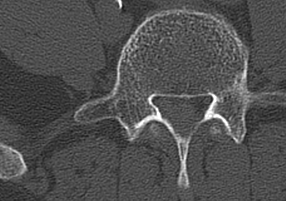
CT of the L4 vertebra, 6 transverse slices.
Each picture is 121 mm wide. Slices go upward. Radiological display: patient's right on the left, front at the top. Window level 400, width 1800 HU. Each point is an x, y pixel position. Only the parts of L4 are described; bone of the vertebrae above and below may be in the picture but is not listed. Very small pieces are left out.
Image 1, axial, parts of L4: right inferior articular process of L4 at (155, 128); left inferior articular process of L4 at (215, 128).
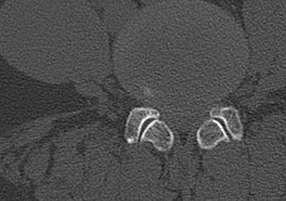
Image 2, axial, parts of L4: right lamina of L4 at (164, 140); left lamina of L4 at (206, 140); right inferior articular process of L4 at (151, 130); left inferior articular process of L4 at (221, 135).
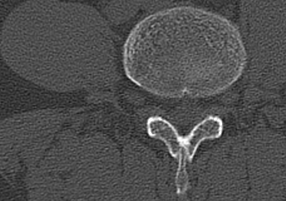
Image 3, axial, parts of L4: vertebral body of L4 at (186, 52); right lamina of L4 at (158, 127); left lamina of L4 at (211, 127); spinous process of L4 at (182, 182).
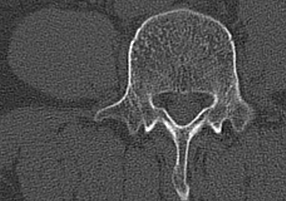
Image 4, axial, parts of L4: vertebral body of L4 at (176, 51); right pedicle of L4 at (131, 97); left pedicle of L4 at (232, 93); right transverse process of L4 at (114, 110); left transverse process of L4 at (249, 114); right lamina and pars region of L4 at (136, 116); left lamina and pars region of L4 at (213, 117); spinous process of L4 at (178, 175).
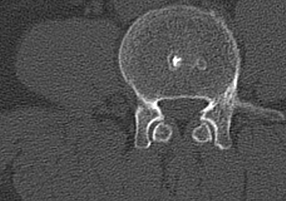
Image 5, axial, parts of L4: vertebral body of L4 at (177, 51); right pedicle of L4 at (143, 101); left pedicle of L4 at (229, 96); left transverse process of L4 at (267, 112); right superior articular process of L4 at (141, 135); left superior articular process of L4 at (222, 138); right lamina and pars region of L4 at (141, 109); left lamina and pars region of L4 at (225, 108).
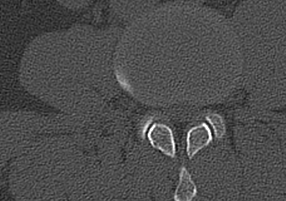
Image 6, axial, parts of L4: right superior articular process of L4 at (142, 126); left superior articular process of L4 at (217, 122).
Width of the right pedicle on image 4: about 12 mm. Midline anteroposterior diameter of the bony canal: about 13 mm. The vertebral body measures about 48 mm across at its waist and 36 mm from front to back.